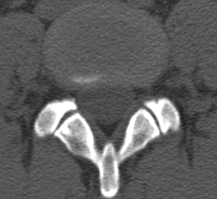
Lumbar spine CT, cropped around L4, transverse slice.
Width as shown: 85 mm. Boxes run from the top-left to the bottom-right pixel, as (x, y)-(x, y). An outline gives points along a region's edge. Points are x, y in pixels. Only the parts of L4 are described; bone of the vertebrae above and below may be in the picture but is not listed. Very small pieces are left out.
Findings: The slice cuts L4 through both laminae, both inferior articular processes and the spinous process.
Position of the right lamina of L4: outline (82, 117) (90, 127) (99, 151) (101, 151) (110, 141) (110, 159) (98, 159) (90, 162) (85, 158) (73, 156) (62, 143) (68, 142) (75, 135) (80, 128).
Left lamina of L4: outline (139, 108) (139, 113) (146, 129) (155, 140) (148, 144) (143, 151) (124, 161) (111, 159) (109, 157) (109, 143) (113, 143) (117, 149) (121, 147) (127, 124) (132, 114).
The right inferior articular process of L4 is at box (53, 112)-(82, 143).
The left inferior articular process of L4 is at box (139, 107)-(161, 139).
The spinous process of L4 is at box (92, 158)-(123, 198).